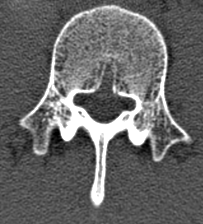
Lumbar spine CT, cropped around L4, axial slice.
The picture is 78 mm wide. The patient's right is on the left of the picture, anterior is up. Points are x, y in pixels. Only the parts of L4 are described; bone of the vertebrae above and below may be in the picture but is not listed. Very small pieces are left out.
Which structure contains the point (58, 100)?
The right pedicle of L4.
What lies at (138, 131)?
The left lamina and pars region of L4.
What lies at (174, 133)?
The left transverse process of L4.
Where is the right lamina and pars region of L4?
(67, 125).
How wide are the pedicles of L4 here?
On this slice the right pedicle is about 11 mm wide and the left pedicle about 12 mm.